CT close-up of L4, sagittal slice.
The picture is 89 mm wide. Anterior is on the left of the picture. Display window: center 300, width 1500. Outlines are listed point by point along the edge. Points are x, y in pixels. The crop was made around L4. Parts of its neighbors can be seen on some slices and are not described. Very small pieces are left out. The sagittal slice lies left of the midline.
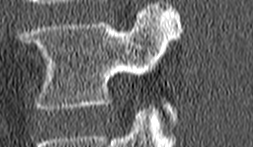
Of L4, the slice shows the vertebral body, the left pedicle, the left superior articular process, the left lamina and pars region and the left inferior articular process.
The vertebral body of L4 is at outline 96,20 121,30 113,46 111,107 35,109 32,100 41,85 44,67 36,50 20,43 16,33 48,24.
The left pedicle of L4 is at outline 121,29 130,30 129,75 114,75 113,72 113,45 116,33.
Left superior articular process of L4: outline 156,0 172,4 184,27 182,38 166,52 142,41 132,27 137,11.
The left lamina and pars region of L4 is at outline 132,27 143,41 157,45 166,52 155,73 142,76 131,73 130,30.
Left inferior articular process of L4: outline 168,103 175,107 178,113 175,126 171,126 163,110 163,105.